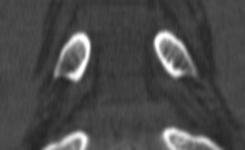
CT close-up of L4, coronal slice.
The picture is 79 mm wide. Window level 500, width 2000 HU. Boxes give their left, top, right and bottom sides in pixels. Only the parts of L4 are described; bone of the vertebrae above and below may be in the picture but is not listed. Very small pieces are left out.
Position of the right pedicle of L4: box left=53, top=30, right=92, bottom=83.
Left pedicle of L4: box left=152, top=30, right=197, bottom=80.
- The slice cuts L4 through both pedicles.
- The interpedicular distance on this slice is about 22 mm.